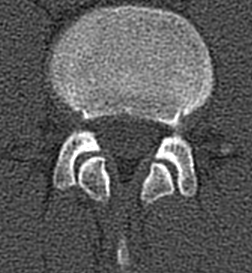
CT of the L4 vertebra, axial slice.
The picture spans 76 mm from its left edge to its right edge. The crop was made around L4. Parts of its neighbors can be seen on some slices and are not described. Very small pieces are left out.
Parts of L4 on this slice: the vertebral body, the left pedicle and both superior articular processes.